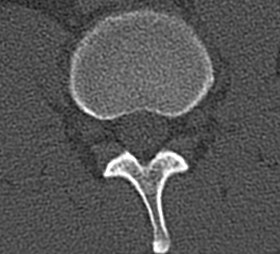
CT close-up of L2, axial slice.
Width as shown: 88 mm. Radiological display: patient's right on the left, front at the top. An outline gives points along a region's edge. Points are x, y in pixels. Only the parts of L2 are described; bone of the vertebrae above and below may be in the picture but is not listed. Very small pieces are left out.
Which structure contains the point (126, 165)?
The right lamina of L2.
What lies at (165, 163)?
The left lamina of L2.
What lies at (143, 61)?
The vertebral body of L2.
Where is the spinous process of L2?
Outline (145, 187) (163, 188) (163, 209) (171, 240) (167, 253) (154, 253) (151, 248) (151, 225) (137, 191).
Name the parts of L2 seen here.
The vertebral body, both laminae and the spinous process.